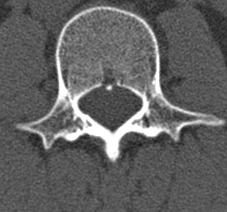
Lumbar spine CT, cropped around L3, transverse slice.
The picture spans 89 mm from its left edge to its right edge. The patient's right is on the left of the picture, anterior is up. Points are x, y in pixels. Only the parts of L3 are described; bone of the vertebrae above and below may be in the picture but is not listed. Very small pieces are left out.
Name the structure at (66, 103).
The right pedicle of L3.
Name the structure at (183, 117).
The left transverse process of L3.
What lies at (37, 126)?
The right transverse process of L3.
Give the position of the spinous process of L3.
(113, 154).
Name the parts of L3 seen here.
The vertebral body, both pedicles, both transverse processes, both laminae with the pars regions and the spinous process.
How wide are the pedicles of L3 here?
Widths on this slice: right pedicle about 9 mm, left pedicle about 9 mm.